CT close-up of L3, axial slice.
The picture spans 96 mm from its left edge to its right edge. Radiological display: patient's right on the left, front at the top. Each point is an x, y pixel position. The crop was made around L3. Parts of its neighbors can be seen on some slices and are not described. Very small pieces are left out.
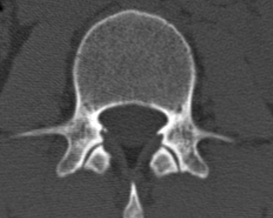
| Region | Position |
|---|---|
| vertebral body of L3 | (131, 57) |
| right pedicle of L3 | (82, 109) |
| left pedicle of L3 | (185, 111) |
| right transverse process of L3 | (61, 129) |
| left transverse process of L3 | (212, 135) |
| right superior articular process of L3 | (79, 146) |
| left superior articular process of L3 | (184, 146) |
| right lamina and pars region of L3 | (76, 125) |
| left lamina and pars region of L3 | (190, 126) |
Of L3, the slice shows the vertebral body, both pedicles, both transverse processes, both superior articular processes and both laminae with the pars regions. On this slice the pedicles lie about 22 mm apart.